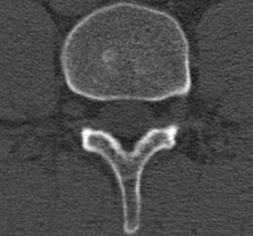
CT close-up of L4, axial slice.
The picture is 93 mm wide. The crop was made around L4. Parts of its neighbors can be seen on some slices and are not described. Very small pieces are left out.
Findings: The slice cuts L4 through the vertebral body, both laminae and the spinous process.